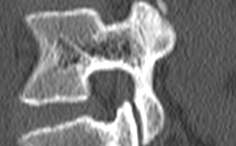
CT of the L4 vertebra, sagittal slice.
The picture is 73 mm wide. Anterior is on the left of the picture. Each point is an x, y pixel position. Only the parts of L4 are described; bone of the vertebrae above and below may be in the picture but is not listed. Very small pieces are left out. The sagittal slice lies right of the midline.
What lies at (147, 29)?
The right superior articular process of L4.
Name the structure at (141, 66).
The right lamina and pars region of L4.
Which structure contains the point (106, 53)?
The right pedicle of L4.
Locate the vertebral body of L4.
(62, 74).